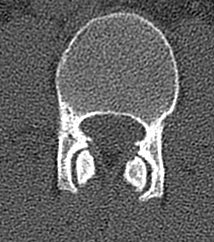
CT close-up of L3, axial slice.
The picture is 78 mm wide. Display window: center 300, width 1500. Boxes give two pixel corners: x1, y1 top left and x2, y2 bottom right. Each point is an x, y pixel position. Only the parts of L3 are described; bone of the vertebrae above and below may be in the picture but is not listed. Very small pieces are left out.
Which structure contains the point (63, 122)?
The right pedicle of L3.
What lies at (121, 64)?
The vertebral body of L3.
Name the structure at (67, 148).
The right superior articular process of L3.
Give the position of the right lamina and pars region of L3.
Box x1=57 y1=127 x2=83 y2=143.